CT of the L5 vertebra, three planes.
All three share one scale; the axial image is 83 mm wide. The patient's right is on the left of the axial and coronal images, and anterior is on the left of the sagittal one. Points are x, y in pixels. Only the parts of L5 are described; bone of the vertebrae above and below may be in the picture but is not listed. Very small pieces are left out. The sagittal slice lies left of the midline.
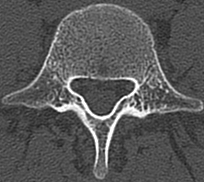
Image 1, axial, parts of L5: vertebral body of L5 at (103, 42); right pedicle of L5 at (47, 79); left pedicle of L5 at (157, 81); right transverse process of L5 at (23, 97); left transverse process of L5 at (181, 102); right lamina and pars region of L5 at (62, 101); left lamina and pars region of L5 at (138, 104); spinous process of L5 at (102, 139).
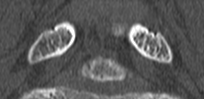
Image 2, coronal, parts of L5: vertebral body of L5 at (101, 68); right pedicle of L5 at (54, 43); left pedicle of L5 at (154, 46).
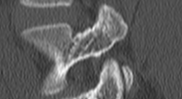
Image 3, sagittal, parts of L5: vertebral body of L5 at (56, 39); left pedicle of L5 at (82, 40); left superior articular process of L5 at (108, 19); left lamina and pars region of L5 at (102, 42); left inferior articular process of L5 at (128, 75).
Midline anteroposterior diameter of the bony canal: about 13 mm.